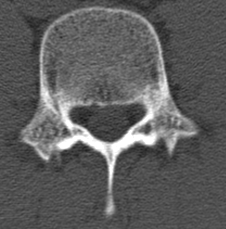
CT of the L4 vertebra, axial slice.
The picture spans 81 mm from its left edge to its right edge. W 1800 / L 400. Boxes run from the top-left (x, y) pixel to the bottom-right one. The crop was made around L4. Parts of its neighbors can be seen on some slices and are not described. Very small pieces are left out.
Vertebral body of L4: box (38, 5) to (169, 108).
Position of the right pedicle of L4: box (32, 98) to (73, 126).
Position of the left pedicle of L4: box (143, 89) to (182, 119).
Right transverse process of L4: box (19, 121) to (36, 146).
Left transverse process of L4: box (180, 115) to (199, 136).
The right lamina and pars region of L4 is at box (31, 122) to (107, 162).
The left lamina and pars region of L4 is at box (107, 118) to (189, 160).
Position of the spinous process of L4: box (104, 159) to (117, 216).
Of L4, the slice shows the vertebral body, both pedicles, both transverse processes, both laminae with the pars regions and the spinous process.